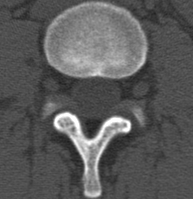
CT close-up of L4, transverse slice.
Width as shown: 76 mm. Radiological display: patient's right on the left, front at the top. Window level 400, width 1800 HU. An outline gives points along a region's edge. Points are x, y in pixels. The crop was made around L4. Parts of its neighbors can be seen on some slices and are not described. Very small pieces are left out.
{"vertebral body of L4": "outline (86, 0) (124, 6) (141, 21) (150, 55) (136, 75) (82, 81) (46, 65) (46, 25)", "right lamina of L4": "outline (66, 111) (78, 116) (82, 123) (84, 134) (88, 138) (93, 139) (93, 149) (77, 152) (69, 138) (58, 132) (61, 120) (57, 114)", "left lamina of L4": "outline (114, 114) (123, 116) (132, 125) (131, 131) (126, 135) (114, 136) (103, 152) (93, 150) (93, 137) (97, 130) (105, 119)", "right inferior articular process of L4": "outline (55, 115) (58, 115) (61, 119) (58, 131) (55, 131) (52, 127) (52, 120)", "spinous process of L4": "outline (88, 149) (103, 152) (99, 163) (102, 195) (95, 198) (83, 195) (84, 165) (78, 152)"}
Parts of L4 on this slice: the vertebral body, both laminae, the right inferior articular process and the spinous process.